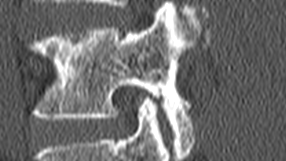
CT of the L4 vertebra, sagittal slice.
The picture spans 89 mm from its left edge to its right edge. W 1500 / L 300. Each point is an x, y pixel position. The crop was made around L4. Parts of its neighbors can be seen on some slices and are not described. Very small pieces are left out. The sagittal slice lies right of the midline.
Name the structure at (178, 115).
The right inferior articular process of L4.
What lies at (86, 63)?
The vertebral body of L4.
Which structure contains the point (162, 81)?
The right lamina and pars region of L4.
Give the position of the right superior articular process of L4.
(169, 34).